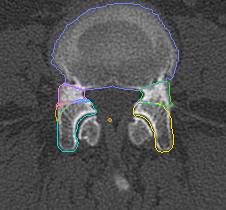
Lumbar spine CT, cropped around L4, transverse slice, with outlines drawn in.
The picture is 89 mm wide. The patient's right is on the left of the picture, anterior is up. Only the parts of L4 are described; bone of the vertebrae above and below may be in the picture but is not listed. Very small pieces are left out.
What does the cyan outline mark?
The right superior articular process of L4.
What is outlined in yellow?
The left superior articular process of L4.
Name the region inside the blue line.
The vertebral body of L4.
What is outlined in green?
The left pedicle of L4.
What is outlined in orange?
The right lamina and pars region of L4.
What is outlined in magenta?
The right pedicle of L4.